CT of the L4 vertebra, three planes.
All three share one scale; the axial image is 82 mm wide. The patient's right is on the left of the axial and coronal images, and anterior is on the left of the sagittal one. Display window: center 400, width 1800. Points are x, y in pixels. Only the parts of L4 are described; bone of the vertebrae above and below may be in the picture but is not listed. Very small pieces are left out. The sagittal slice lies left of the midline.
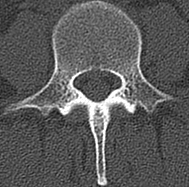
Image 1, axial, parts of L4: vertebral body of L4 at (92, 36); right pedicle of L4 at (59, 81); left pedicle of L4 at (134, 79); right transverse process of L4 at (35, 101); left transverse process of L4 at (157, 96); right lamina and pars region of L4 at (65, 101); left lamina and pars region of L4 at (128, 99); spinous process of L4 at (99, 132).
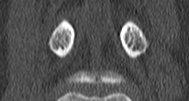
Image 2, coronal, parts of L4: vertebral body of L4 at (82, 76); right pedicle of L4 at (61, 41); left pedicle of L4 at (133, 40).
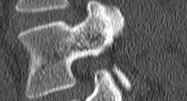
Image 3, sagittal, parts of L4: vertebral body of L4 at (50, 60); left pedicle of L4 at (79, 44); left superior articular process of L4 at (101, 17); left lamina and pars region of L4 at (99, 42); left inferior articular process of L4 at (121, 76).
On image 1 the right pedicle is about 10 mm wide and the left pedicle about 10 mm. On image 1 the pedicles lie about 20 mm apart. Midline anteroposterior diameter of the bony canal: about 14 mm.